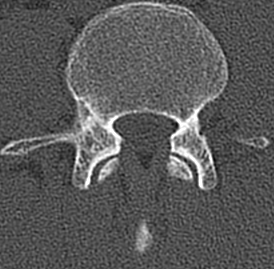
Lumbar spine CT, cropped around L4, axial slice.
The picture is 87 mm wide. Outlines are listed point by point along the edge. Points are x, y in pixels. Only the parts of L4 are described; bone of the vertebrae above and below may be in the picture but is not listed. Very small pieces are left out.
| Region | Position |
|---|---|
| vertebral body of L4 | outline (136, 0) (183, 4) (220, 41) (228, 84) (200, 120) (78, 114) (65, 84) (70, 46) (94, 15) |
| right pedicle of L4 | outline (78, 113) (113, 117) (116, 120) (114, 127) (117, 133) (72, 132) (71, 126) |
| left pedicle of L4 | outline (194, 118) (200, 119) (200, 133) (177, 131) (177, 120) |
| right transverse process of L4 | outline (71, 128) (68, 142) (41, 148) (27, 156) (5, 156) (0, 153) (13, 140) |
| left transverse process of L4 | outline (259, 136) (267, 137) (270, 140) (270, 146) (268, 148) (250, 148) (235, 138) (249, 138) |
| right superior articular process of L4 | outline (106, 134) (118, 138) (120, 152) (96, 168) (89, 189) (75, 188) (71, 181) (75, 158) (94, 137) |
| left superior articular process of L4 | outline (176, 130) (193, 131) (207, 142) (212, 150) (218, 174) (215, 188) (200, 189) (192, 164) (171, 152) (169, 136) |
| right lamina and pars region of L4 | outline (73, 131) (104, 131) (118, 133) (123, 139) (120, 150) (119, 141) (114, 135) (99, 135) (95, 137) (78, 154) (75, 158) (74, 147) (68, 143) |
Parts of L4 on this slice: the vertebral body, both pedicles, both transverse processes, both superior articular processes and the right lamina and pars region. On this slice the right pedicle is about 12 mm wide.